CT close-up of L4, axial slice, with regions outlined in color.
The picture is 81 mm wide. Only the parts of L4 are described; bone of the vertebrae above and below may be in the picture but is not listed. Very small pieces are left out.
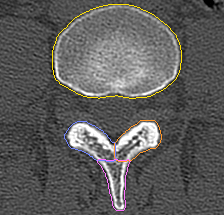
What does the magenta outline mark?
The spinous process of L4.
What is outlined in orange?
The left lamina of L4.
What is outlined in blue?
The right lamina of L4.
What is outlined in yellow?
The vertebral body of L4.